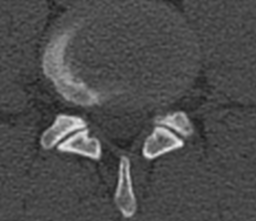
CT close-up of L4, transverse slice.
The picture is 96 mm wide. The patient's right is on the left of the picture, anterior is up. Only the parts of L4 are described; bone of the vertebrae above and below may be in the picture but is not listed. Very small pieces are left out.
- Parts of L4 on this slice: both laminae, both inferior articular processes and the spinous process.